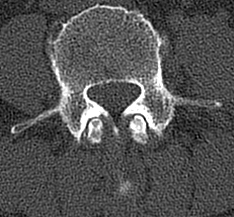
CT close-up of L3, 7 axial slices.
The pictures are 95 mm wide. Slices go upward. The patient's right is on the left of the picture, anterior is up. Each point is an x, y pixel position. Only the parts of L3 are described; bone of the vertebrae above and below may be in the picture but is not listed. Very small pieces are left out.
Image 1, axial, parts of L3: right inferior articular process of L3 at (94, 133); left inferior articular process of L3 at (138, 124).
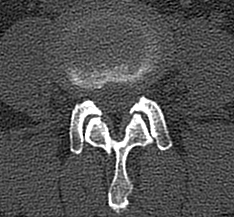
Image 2, axial, parts of L3: right lamina of L3 at (106, 142); left lamina of L3 at (130, 141); right inferior articular process of L3 at (93, 132); left inferior articular process of L3 at (140, 128); spinous process of L3 at (121, 186).
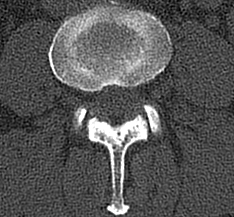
Image 3, axial, parts of L3: vertebral body of L3 at (150, 51); right lamina of L3 at (96, 131); left lamina of L3 at (136, 129); spinous process of L3 at (117, 207).
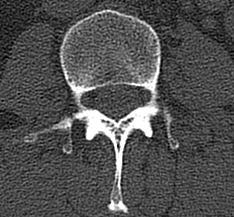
Image 4, axial, parts of L3: vertebral body of L3 at (106, 48); right pedicle of L3 at (77, 95); left pedicle of L3 at (152, 88); right transverse process of L3 at (32, 137); right lamina and pars region of L3 at (96, 123); left lamina and pars region of L3 at (140, 118); spinous process of L3 at (116, 204).
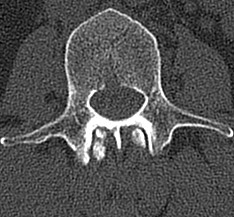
Image 5, axial, parts of L3: vertebral body of L3 at (110, 48); right pedicle of L3 at (78, 102); left pedicle of L3 at (154, 96); right transverse process of L3 at (52, 129); left transverse process of L3 at (181, 118); right superior articular process of L3 at (82, 146); left superior articular process of L3 at (156, 136); right lamina and pars region of L3 at (72, 127); left lamina and pars region of L3 at (162, 117).
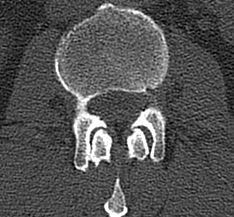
Image 6, axial, parts of L3: vertebral body of L3 at (117, 48); right pedicle of L3 at (80, 107); right superior articular process of L3 at (88, 123); left superior articular process of L3 at (149, 119).
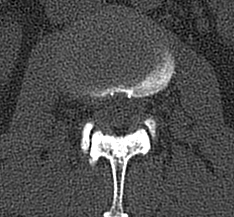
Image 7, axial, parts of L3: right superior articular process of L3 at (87, 128); left superior articular process of L3 at (151, 123).
- On image 5 the right pedicle is about 9 mm wide and the left pedicle about 9 mm.
- On image 5 the pedicles lie about 21 mm apart.
- The bony canal measures about 13 mm from front to back in the midline.
- The body is about 40 mm wide and 32 mm deep at mid-height.